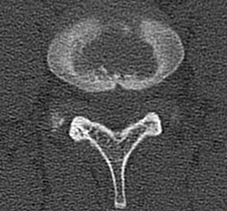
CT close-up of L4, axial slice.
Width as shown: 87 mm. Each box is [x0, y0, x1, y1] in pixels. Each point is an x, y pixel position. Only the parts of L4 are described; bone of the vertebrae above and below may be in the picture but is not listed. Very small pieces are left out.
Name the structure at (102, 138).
The right lamina of L4.
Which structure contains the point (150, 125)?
The left lamina of L4.
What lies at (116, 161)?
The spinous process of L4.
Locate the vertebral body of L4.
Box [46, 15, 184, 94].
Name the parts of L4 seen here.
The vertebral body, both laminae and the spinous process.